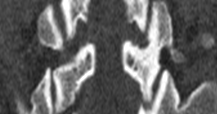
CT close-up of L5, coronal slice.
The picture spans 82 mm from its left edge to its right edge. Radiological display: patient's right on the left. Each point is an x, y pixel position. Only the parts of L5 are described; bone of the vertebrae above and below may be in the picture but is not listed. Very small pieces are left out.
{"left transverse process of L5": "(207, 41)", "right superior articular process of L5": "(46, 29)", "left superior articular process of L5": "(161, 23)", "right lamina and pars region of L5": "(52, 46); (83, 64)", "left lamina and pars region of L5": "(135, 61)", "right inferior articular process of L5": "(66, 87)", "left inferior articular process of L5": "(145, 84)"}
Parts of L5 on this slice: the left transverse process, both superior articular processes, both laminae with the pars regions and both inferior articular processes.